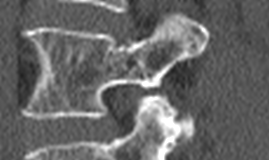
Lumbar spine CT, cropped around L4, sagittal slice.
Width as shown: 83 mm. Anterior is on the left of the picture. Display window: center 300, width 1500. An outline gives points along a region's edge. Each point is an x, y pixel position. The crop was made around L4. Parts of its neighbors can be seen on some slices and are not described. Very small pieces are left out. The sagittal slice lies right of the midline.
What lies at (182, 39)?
The right superior articular process of L4.
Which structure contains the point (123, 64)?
The right pedicle of L4.
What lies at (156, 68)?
The right lamina and pars region of L4.
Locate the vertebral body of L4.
Outline (30, 28) (114, 33) (119, 44) (105, 51) (99, 62) (102, 82) (110, 87) (105, 102) (114, 113) (99, 120) (38, 120) (18, 113) (40, 72) (31, 44) (20, 34).
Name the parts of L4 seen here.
The vertebral body, the right pedicle, the right superior articular process and the right lamina and pars region.